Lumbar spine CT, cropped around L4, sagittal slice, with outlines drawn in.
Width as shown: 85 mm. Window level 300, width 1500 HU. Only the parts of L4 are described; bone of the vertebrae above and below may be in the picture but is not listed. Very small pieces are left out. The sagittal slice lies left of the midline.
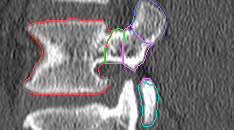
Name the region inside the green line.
The left pedicle of L4.
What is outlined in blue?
The left superior articular process of L4.
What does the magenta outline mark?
The left lamina and pars region of L4.
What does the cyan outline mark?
The left inferior articular process of L4.
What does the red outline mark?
The vertebral body of L4.